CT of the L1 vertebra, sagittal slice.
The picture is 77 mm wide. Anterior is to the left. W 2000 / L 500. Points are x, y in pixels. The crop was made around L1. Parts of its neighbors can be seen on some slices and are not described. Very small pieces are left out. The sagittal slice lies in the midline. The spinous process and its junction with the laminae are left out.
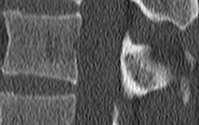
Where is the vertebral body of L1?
(44, 45).
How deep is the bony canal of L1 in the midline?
The bony canal measures about 17 mm from front to back in the midline.